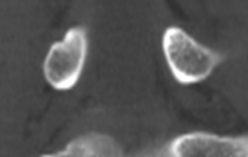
Lumbar spine CT, cropped around L4, coronal slice.
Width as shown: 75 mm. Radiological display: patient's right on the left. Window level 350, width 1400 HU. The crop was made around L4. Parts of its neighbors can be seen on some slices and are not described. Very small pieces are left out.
The slice cuts L4 through the vertebral body and both pedicles. On this slice the right pedicle is about 13 mm wide and the left pedicle about 15 mm.